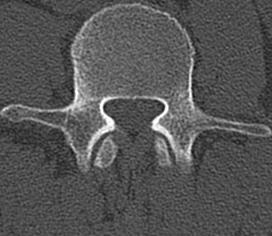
Lumbar spine CT, cropped around L4, axial slice.
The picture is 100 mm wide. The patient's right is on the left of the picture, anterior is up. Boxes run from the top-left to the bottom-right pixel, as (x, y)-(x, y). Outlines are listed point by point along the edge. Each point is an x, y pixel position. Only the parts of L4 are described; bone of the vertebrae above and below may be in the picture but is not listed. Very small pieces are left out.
Parts of L4 on this slice: the vertebral body, both pedicles, both transverse processes, both superior articular processes and both laminae with the pars regions. Widths on this slice: right pedicle about 12 mm, left pedicle about 11 mm. The interpedicular distance on this slice is about 22 mm.
{"vertebral body of L4": "box (70, 2)-(196, 102)", "right pedicle of L4": "box (66, 90)-(107, 115)", "left pedicle of L4": "box (156, 93)-(202, 119)", "right transverse process of L4": "box (0, 104)-(67, 132)", "left transverse process of L4": "box (200, 112)-(271, 138)", "right superior articular process of L4": "box (71, 117)-(112, 173)", "left superior articular process of L4": "box (160, 127)-(193, 173)", "right lamina and pars region of L4": "outline (67, 113) (108, 114) (115, 120) (121, 131) (112, 131) (111, 123) (106, 117) (104, 117) (92, 122) (80, 131) (75, 136) (71, 147) (66, 144) (62, 133)", "left lamina and pars region of L4": "box (149, 116)-(204, 154)"}